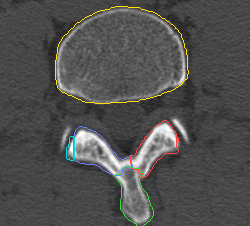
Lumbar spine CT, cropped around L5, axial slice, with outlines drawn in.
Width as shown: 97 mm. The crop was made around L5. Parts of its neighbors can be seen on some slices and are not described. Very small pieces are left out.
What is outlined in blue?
The right lamina of L5.
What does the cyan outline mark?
The right inferior articular process of L5.
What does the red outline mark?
The left lamina of L5.
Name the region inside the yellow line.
The vertebral body of L5.
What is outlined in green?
The spinous process of L5.